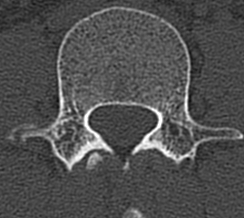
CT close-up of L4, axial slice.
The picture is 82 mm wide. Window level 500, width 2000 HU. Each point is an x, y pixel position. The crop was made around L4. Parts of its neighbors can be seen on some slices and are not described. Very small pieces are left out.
Position of the vertebral body of L4: (119, 55).
Position of the right pedicle of L4: (67, 118).
Left pedicle of L4: (178, 117).
Position of the right transverse process of L4: (21, 131).
Left transverse process of L4: (200, 133).
Position of the right superior articular process of L4: (87, 140).
The right lamina and pars region of L4 appears in 2 pieces: (60, 137); (107, 148).
Position of the left lamina and pars region of L4: (177, 144).
The slice cuts L4 through the vertebral body, both pedicles, both transverse processes, the right superior articular process and both laminae with the pars regions. Widths on this slice: right pedicle about 10 mm, left pedicle about 12 mm. On this slice the pedicles lie about 23 mm apart.